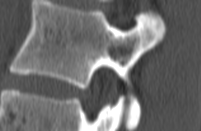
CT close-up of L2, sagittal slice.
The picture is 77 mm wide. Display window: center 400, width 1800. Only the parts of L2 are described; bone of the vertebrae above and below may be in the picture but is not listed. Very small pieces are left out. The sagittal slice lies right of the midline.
- Of L2, the slice shows the vertebral body, the right pedicle, the right superior articular process, the right lamina and pars region and the right inferior articular process.